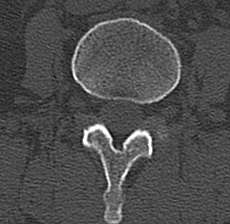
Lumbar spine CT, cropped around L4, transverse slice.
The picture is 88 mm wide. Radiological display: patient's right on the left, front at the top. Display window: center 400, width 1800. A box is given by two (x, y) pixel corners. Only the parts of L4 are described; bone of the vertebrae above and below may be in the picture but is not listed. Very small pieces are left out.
Position of the vertebral body of L4: box (70, 17)-(182, 104).
Position of the right lamina of L4: box (82, 124)-(118, 160).
Left lamina of L4: box (118, 129)-(154, 163).
Position of the spinous process of L4: box (99, 157)-(136, 223).
- The slice cuts L4 through the vertebral body, both laminae and the spinous process.